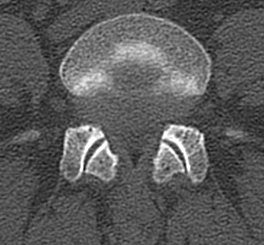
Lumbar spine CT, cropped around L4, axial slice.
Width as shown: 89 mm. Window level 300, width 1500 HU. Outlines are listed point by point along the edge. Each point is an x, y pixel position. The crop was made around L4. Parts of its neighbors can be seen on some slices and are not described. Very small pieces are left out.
The vertebral body of L4 is at outline 141,11 179,24 201,42 212,58 205,92 155,100 132,93 151,86 135,74 120,81 129,96 122,99 68,92 57,70 73,42 95,23.
Position of the right lamina of L4: outline 110,149 118,155 119,163 115,178 112,181 103,182 97,177 106,166.
Position of the left lamina of L4: outline 160,149 174,173 171,181 163,184 157,184 152,179 152,160.
Position of the right inferior articular process of L4: outline 102,140 111,143 106,167 97,178 88,175 86,173 88,160.
Position of the left inferior articular process of L4: outline 163,138 182,160 183,173 174,174 161,154 159,146.
- Of L4, the slice shows the vertebral body, both laminae and both inferior articular processes.